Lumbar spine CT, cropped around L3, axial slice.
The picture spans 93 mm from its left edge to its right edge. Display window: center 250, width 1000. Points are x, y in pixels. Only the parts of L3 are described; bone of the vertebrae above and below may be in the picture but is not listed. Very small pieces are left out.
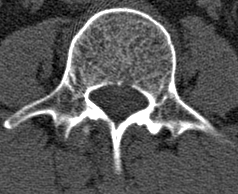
The vertebral body of L3 is at (118, 46).
Right pedicle of L3: (69, 88).
The left pedicle of L3 is at (169, 97).
The right transverse process of L3 is at (43, 106).
Left transverse process of L3: (194, 120).
Right lamina and pars region of L3: (69, 113).
Left lamina and pars region of L3: (154, 119).
The spinous process of L3 is at (116, 141).
The slice cuts L3 through the vertebral body, both pedicles, both transverse processes, both laminae with the pars regions and the spinous process. Widths on this slice: right pedicle about 13 mm, left pedicle about 13 mm. The interpedicular distance on this slice is about 22 mm.